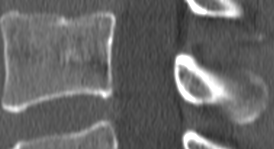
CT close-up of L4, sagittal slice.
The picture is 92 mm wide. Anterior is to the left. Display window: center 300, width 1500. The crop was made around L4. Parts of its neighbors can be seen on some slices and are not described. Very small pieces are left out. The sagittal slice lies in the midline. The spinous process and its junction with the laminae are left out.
- Of L4, the slice shows the vertebral body.